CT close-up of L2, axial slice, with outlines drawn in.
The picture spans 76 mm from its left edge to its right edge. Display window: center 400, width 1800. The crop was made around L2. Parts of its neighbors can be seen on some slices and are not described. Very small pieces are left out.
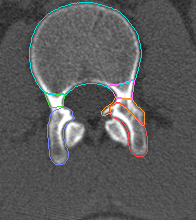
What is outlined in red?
The left superior articular process of L2.
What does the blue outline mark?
The right superior articular process of L2.
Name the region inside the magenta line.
The left pedicle of L2.
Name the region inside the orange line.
The left lamina and pars region of L2.
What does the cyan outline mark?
The vertebral body of L2.
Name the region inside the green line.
The right pedicle of L2.